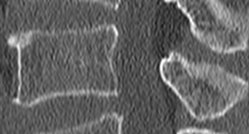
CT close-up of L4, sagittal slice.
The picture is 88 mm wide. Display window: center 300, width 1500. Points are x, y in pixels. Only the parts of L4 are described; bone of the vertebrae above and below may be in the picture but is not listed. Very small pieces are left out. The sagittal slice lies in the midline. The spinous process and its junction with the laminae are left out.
Of L4, the slice shows the vertebral body. The body is about 28 mm high at the front, 24 mm centrally and 26 mm at the back. Midline anteroposterior diameter of the bony canal: about 15 mm.
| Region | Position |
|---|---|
| vertebral body of L4 | (50, 64) |